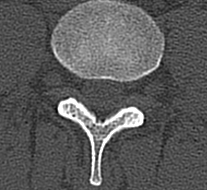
Lumbar spine CT, cropped around L4, axial slice.
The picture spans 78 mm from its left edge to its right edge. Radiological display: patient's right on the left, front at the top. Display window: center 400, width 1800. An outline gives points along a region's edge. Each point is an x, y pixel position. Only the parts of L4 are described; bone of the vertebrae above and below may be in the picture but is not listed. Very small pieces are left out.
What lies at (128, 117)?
The left lamina of L4.
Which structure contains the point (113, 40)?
The vertebral body of L4.
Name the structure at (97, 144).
The spinous process of L4.
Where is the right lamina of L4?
Outline (70, 97) (83, 103) (101, 120) (99, 137) (87, 137) (77, 124) (58, 114) (59, 101).
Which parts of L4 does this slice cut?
The vertebral body, both laminae and the spinous process.